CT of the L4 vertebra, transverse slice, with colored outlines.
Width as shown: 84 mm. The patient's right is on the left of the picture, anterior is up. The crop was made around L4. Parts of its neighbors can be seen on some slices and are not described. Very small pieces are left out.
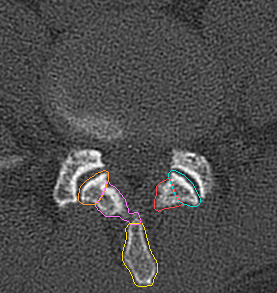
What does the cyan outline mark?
The left inferior articular process of L4.
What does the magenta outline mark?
The right lamina of L4.
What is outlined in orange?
The right inferior articular process of L4.
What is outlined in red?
The left lamina of L4.
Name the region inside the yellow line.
The spinous process of L4.